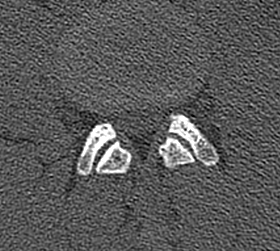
CT of the L3 vertebra, transverse slice.
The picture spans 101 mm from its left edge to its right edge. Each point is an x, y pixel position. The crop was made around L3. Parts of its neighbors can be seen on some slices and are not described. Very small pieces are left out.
Of L3, the slice shows both laminae and both inferior articular processes.
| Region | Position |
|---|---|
| right lamina of L3 | (124, 163) |
| left lamina of L3 | (168, 162) |
| right inferior articular process of L3 | (108, 161) |
| left inferior articular process of L3 | (179, 153) |